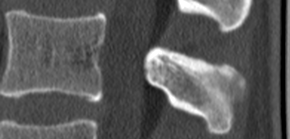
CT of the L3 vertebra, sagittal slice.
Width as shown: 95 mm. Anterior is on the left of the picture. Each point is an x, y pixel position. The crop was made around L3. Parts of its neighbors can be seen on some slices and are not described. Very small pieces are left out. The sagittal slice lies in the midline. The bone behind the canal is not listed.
- Of L3, the slice shows the vertebral body.
- Body height: about 29 mm anterior, 24 mm central, 30 mm posterior.
Vertebral body of L3: (45, 54).